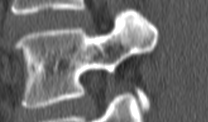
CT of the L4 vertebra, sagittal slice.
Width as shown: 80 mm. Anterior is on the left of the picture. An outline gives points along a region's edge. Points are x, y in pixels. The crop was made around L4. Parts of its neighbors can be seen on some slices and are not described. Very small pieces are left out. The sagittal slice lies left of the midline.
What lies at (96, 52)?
The left pedicle of L4.
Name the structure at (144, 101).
The left inferior articular process of L4.
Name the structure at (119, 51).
The left lamina and pars region of L4.
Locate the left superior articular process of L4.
Outline 131,6 160,30 158,43 150,55 139,55 111,32 116,13.
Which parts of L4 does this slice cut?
The vertebral body, the left pedicle, the left superior articular process, the left lamina and pars region and the left inferior articular process.